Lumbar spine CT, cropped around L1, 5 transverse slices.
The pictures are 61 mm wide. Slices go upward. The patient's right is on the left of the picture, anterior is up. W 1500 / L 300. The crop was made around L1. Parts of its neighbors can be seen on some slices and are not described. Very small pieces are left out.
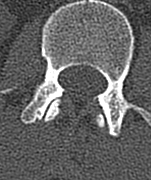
Image 1, axial, parts of L1: the right inferior articular process.
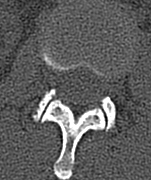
Image 2, axial, parts of L1: the vertebral body, both laminae, both inferior articular processes and the spinous process.
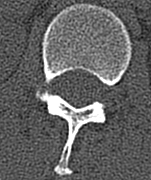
Image 3, axial, parts of L1: the vertebral body, both laminae and the spinous process.
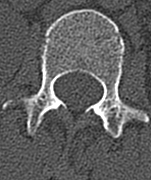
Image 4, axial, parts of L1: the vertebral body, both pedicles, both transverse processes, both superior articular processes and both laminae with the pars regions.
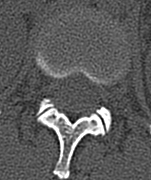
Image 5, axial, parts of L1: both superior articular processes.
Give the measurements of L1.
Width of the right pedicle on image 4: about 5 mm. Midline anteroposterior diameter of the bony canal: about 13 mm. The vertebral body measures about 33 mm across at its waist and 25 mm from front to back.